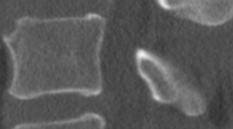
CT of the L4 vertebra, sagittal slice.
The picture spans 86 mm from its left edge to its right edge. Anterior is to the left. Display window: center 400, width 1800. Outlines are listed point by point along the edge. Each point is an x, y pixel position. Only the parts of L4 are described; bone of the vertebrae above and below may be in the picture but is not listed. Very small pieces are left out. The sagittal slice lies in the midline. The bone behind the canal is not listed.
Findings: The slice cuts L4 through the vertebral body.
Vertebral body of L4: outline (87, 13) (101, 13) (108, 20) (102, 59) (106, 80) (103, 92) (98, 97) (44, 96) (36, 101) (17, 101) (10, 96) (7, 92) (13, 76) (12, 64) (0, 27) (22, 15).